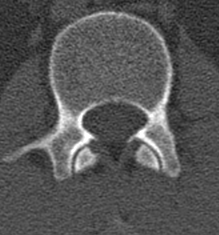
CT close-up of L2, transverse slice.
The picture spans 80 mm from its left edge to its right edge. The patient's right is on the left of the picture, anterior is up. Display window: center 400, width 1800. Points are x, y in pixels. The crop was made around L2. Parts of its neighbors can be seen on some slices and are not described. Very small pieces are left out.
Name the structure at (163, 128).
The left lamina and pars region of L2.
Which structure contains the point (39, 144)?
The right transverse process of L2.
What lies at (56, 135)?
The right lamina and pars region of L2.
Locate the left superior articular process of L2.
(170, 164).
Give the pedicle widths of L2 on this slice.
Widths on this slice: right pedicle about 9 mm, left pedicle about 8 mm.